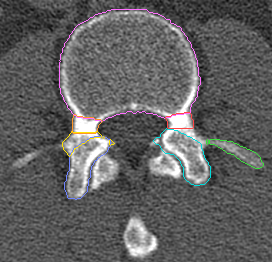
Lumbar spine CT, cropped around L3, transverse slice, with outlines drawn in.
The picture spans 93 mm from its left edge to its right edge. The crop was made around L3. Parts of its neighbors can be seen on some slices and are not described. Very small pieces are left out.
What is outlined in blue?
The right superior articular process of L3.
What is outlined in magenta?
The vertebral body of L3.
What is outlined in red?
The left pedicle of L3.
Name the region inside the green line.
The left transverse process of L3.
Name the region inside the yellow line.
The right lamina and pars region of L3.
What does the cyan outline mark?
The left superior articular process of L3.
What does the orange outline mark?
The right pedicle of L3.